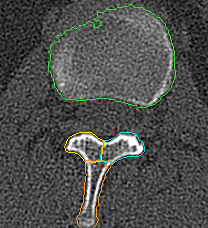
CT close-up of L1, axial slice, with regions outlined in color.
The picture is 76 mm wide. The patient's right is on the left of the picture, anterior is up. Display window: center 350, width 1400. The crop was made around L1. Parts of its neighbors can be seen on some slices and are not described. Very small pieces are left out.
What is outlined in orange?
The spinous process of L1.
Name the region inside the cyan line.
The left lamina of L1.
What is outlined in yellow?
The right lamina of L1.
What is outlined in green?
The vertebral body of L1.